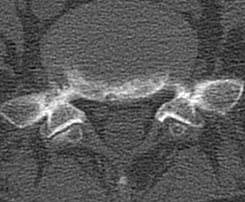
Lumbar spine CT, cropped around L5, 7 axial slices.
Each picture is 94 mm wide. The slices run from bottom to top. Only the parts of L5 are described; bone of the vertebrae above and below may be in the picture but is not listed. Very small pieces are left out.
Image 1, axial, parts of L5: both inferior articular processes.
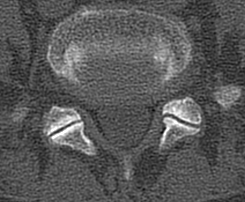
Image 2, axial, parts of L5: the vertebral body, both laminae, both inferior articular processes and the spinous process.
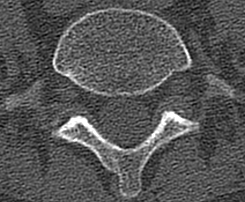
Image 3, axial, parts of L5: the vertebral body, the left pedicle, both transverse processes, both laminae with the pars regions and the spinous process.
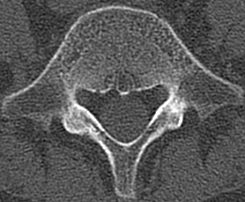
Image 4, axial, parts of L5: the vertebral body, both pedicles, both transverse processes, both laminae with the pars regions and the spinous process.
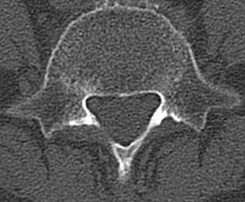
Image 5, axial, parts of L5: the vertebral body, both pedicles, both transverse processes, both laminae with the pars regions and the spinous process.
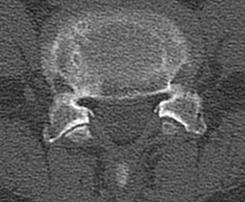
Image 6, axial, parts of L5: the vertebral body, both pedicles, the right superior articular process and both laminae with the pars regions.
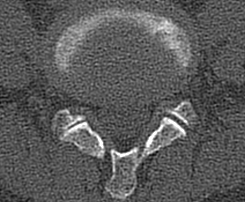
Image 7, axial, parts of L5: both superior articular processes.
The bony canal measures about 19 mm from front to back in the midline. The vertebral body measures about 55 mm across at its waist and 34 mm from front to back.